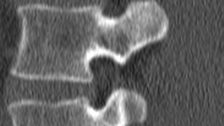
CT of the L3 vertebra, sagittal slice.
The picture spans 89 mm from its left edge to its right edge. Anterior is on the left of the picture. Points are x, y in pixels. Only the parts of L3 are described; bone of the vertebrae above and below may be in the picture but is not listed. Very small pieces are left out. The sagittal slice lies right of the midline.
- Of L3, the slice shows the vertebral body, the right pedicle, the right superior articular process, the right lamina and pars region and the right inferior articular process.
The vertebral body of L3 is at (56, 44).
The right pedicle of L3 is at (104, 39).
Position of the right superior articular process of L3: (146, 20).
Right lamina and pars region of L3: (125, 45).
Position of the right inferior articular process of L3: (137, 99).